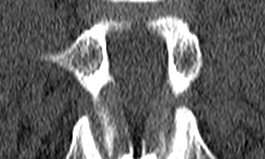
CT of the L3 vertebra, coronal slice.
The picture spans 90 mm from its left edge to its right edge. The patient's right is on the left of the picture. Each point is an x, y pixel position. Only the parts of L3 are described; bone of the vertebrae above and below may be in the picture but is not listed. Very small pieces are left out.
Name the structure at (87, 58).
The right pedicle of L3.
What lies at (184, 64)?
The left pedicle of L3.
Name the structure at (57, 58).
The right transverse process of L3.
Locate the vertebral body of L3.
(106, 26); (175, 31).
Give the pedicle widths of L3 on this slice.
On this slice the right pedicle is about 16 mm wide and the left pedicle about 12 mm.